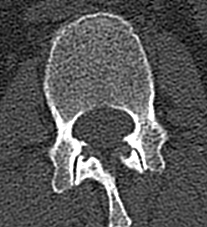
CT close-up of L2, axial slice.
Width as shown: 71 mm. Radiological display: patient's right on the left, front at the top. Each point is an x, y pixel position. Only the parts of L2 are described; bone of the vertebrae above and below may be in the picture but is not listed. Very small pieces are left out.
- Parts of L2 on this slice: the vertebral body, both pedicles, both superior articular processes and both laminae with the pars regions.
- On this slice the left pedicle is about 8 mm wide.
The vertebral body of L2 is at (98, 60).
Position of the right pedicle of L2: (63, 126).
Position of the left pedicle of L2: (148, 116).
Right superior articular process of L2: (63, 159).
Position of the left superior articular process of L2: (148, 147).
Position of the right lamina and pars region of L2: (60, 138).
Position of the left lamina and pars region of L2: (156, 130).